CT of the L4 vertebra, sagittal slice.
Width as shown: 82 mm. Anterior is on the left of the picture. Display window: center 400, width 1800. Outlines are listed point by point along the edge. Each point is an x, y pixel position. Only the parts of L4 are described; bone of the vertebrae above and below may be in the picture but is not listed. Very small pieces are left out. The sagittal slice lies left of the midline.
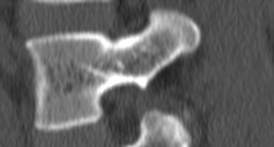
Of L4, the slice shows the vertebral body, the left pedicle, the left superior articular process and the left lamina and pars region.
{"vertebral body of L4": "outline (97, 31) (117, 39) (110, 64) (113, 89) (102, 99) (102, 118) (95, 125) (62, 132) (35, 129) (34, 68) (24, 48) (26, 39)", "left pedicle of L4": "outline (132, 34) (139, 34) (141, 40) (142, 89) (137, 86) (113, 88) (110, 63) (117, 39)", "left superior articular process of L4": "outline (157, 8) (177, 9) (198, 23) (202, 38) (196, 52) (174, 56) (146, 39) (142, 31) (150, 11)", "left lamina and pars region of L4": "outline (141, 32) (153, 44) (178, 56) (155, 77) (147, 89) (142, 89) (140, 79)"}